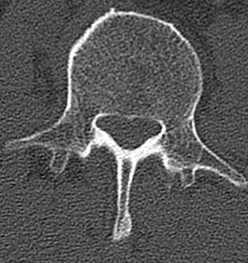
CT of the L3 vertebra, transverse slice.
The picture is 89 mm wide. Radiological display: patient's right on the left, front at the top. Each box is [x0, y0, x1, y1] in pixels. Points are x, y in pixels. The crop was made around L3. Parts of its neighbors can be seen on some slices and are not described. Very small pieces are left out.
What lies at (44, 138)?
The right transverse process of L3.
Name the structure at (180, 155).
The left lamina and pars region of L3.
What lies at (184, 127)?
The left pedicle of L3.
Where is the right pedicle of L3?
Box [55, 94, 102, 131].
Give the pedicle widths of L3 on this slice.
Widths on this slice: right pedicle about 13 mm, left pedicle about 13 mm.